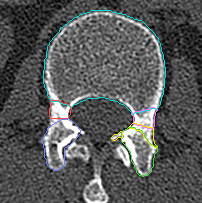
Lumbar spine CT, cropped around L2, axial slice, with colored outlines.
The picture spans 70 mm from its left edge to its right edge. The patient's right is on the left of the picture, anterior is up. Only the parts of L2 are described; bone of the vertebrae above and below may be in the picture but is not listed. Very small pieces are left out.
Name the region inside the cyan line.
The vertebral body of L2.
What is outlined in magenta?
The left pedicle of L2.
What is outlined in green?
The left superior articular process of L2.
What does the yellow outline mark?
The left lamina and pars region of L2.
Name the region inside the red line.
The right pedicle of L2.
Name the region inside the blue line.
The right superior articular process of L2.